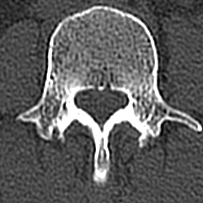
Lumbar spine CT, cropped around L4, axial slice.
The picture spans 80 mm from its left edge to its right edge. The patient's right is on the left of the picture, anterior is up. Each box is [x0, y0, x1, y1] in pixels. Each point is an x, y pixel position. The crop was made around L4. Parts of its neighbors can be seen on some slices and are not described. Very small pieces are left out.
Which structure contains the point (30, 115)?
The right transverse process of L4.
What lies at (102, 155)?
The spinous process of L4.
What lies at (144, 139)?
The left superior articular process of L4.
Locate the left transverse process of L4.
Box [162, 103, 202, 133].
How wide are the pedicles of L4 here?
On this slice the right pedicle is about 13 mm wide and the left pedicle about 13 mm.